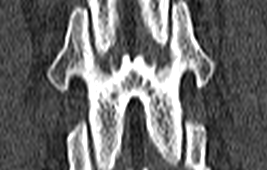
CT of the L3 vertebra, coronal slice.
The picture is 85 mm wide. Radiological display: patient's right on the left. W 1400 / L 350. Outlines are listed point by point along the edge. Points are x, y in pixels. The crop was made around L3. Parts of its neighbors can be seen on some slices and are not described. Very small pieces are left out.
The slice cuts L3 through both superior articular processes, both laminae with the pars regions and both inferior articular processes.
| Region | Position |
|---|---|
| right superior articular process of L3 | outline 76,5 84,5 88,10 91,38 96,55 75,52 65,40 67,21 71,10 |
| left superior articular process of L3 | outline 176,0 185,0 188,4 193,16 196,37 189,46 175,50 169,49 169,37 171,8 |
| right lamina and pars region of L3 | outline 64,39 76,52 96,55 106,71 124,52 134,60 134,97 127,108 120,153 114,153 102,123 87,118 86,88 78,77 72,79 65,93 46,82 46,69 |
| left lamina and pars region of L3 | outline 196,37 215,61 214,78 198,90 189,72 183,76 180,89 185,113 168,119 158,151 144,129 142,104 134,97 133,57 143,54 147,60 155,59 163,67 169,63 169,49 182,49 |
| right inferior articular process of L3 | outline 88,119 102,122 115,154 110,153 99,168 94,158 |
| left inferior articular process of L3 | outline 171,115 184,115 183,156 175,168 165,164 158,151 164,125 |